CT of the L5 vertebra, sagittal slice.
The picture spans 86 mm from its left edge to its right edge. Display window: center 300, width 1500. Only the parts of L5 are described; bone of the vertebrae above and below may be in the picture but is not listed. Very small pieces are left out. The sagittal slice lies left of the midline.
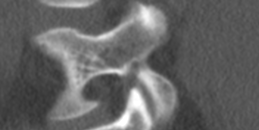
- Of L5, the slice shows the vertebral body, the left pedicle, the left superior articular process, the left lamina and pars region and the left inferior articular process.